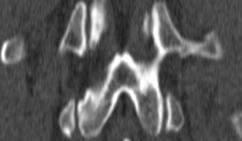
CT close-up of L2, coronal slice.
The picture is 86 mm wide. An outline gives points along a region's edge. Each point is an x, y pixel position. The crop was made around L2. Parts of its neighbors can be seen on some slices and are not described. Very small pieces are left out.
{"right transverse process of L2": "outline (10, 37) (25, 42) (27, 55) (21, 62) (5, 67) (0, 61) (0, 47)", "left transverse process of L2": "outline (214, 29) (222, 36) (225, 55) (219, 61) (192, 56) (187, 40) (199, 40)", "right superior articular process of L2": "outline (81, 1) (86, 2) (88, 10) (88, 48) (85, 52) (73, 53) (65, 47) (64, 33) (73, 7)", "left superior articular process of L2": "outline (154, 2) (166, 2) (170, 10) (176, 27) (172, 47) (154, 47) (150, 27) (150, 11)", "right lamina and pars region of L2": "outline (116, 52) (123, 52) (123, 94) (111, 117) (99, 131) (94, 106) (83, 95) (85, 89) (103, 79) (105, 67)", "left lamina and pars region of L2": "outline (176, 30) (187, 40) (191, 55) (181, 58) (173, 53) (164, 59) (160, 71) (162, 94) (156, 98) (150, 110) (148, 124) (142, 128) (130, 99) (123, 94) (124, 49) (128, 49) (138, 61) (150, 61) (155, 54) (154, 47) (162, 49) (173, 45)", "right inferior articular process of L2": "outline (81, 97) (86, 97) (95, 108) (99, 134) (92, 139) (82, 137) (77, 128) (76, 102)", "left inferior articular process of L2": "outline (158, 94) (164, 94) (168, 98) (164, 126) (159, 137) (151, 137) (145, 129) (150, 109)"}
The slice cuts L2 through both transverse processes, both superior articular processes, both laminae with the pars regions and both inferior articular processes.